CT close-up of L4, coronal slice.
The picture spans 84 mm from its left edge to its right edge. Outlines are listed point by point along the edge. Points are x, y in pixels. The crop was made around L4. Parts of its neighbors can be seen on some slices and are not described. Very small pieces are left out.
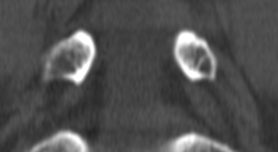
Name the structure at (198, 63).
The left pedicle of L4.
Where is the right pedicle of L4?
Outline (78, 28) (90, 30) (97, 52) (87, 80) (42, 81) (40, 78) (43, 65) (52, 53) (49, 48) (61, 38) (68, 38).
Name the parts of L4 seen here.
Both pedicles.
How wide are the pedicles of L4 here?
On this slice the right pedicle is about 14 mm wide and the left pedicle about 11 mm.